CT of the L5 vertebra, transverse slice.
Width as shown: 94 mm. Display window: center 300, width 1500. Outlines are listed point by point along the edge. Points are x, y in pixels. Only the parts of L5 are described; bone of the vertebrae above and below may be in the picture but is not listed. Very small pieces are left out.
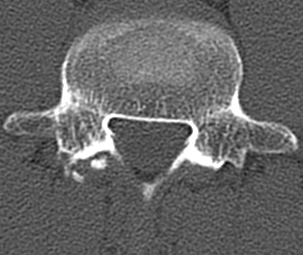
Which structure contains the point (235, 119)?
The left pedicle of L5.
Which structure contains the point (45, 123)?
The right transverse process of L5.
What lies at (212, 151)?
The left lamina and pars region of L5.
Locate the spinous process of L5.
Outline 143,182 159,184 155,197 146,210 143,198 140,196 140,186.
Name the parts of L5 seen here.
The vertebral body, both pedicles, both transverse processes, both laminae with the pars regions and the spinous process.